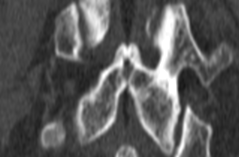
CT of the L4 vertebra, coronal slice.
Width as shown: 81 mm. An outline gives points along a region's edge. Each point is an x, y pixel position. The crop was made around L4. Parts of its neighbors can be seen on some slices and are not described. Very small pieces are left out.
Parts of L4 on this slice: the left transverse process, both superior articular processes, both laminae with the pars regions and both inferior articular processes.
{"left transverse process of L4": "outline 227,40 234,47 234,62 232,67 224,69 217,75 217,71 208,63 208,56 215,46", "right superior articular process of L4": "outline 69,2 77,2 80,7 81,27 86,41 84,50 75,52 58,49 52,37 55,19 61,8", "left superior articular process of L4": "outline 166,2 185,2 192,16 181,49 159,49 152,42 152,29", "right lamina and pars region of L4": "outline 52,37 59,49 72,52 82,49 83,62 72,64 70,61 58,61 55,69 50,71 52,79 45,79 45,73 50,69 49,59 53,56 54,51; outline 120,43 127,43 127,94 120,100 117,125 99,138 85,126 76,111 77,102 92,75 112,62", "left lamina and pars region of L4": "outline 191,23 196,42 204,53 211,53 208,62 217,70 217,81 203,88 193,72 187,70 180,77 179,88 184,108 165,111 154,122 150,138 138,125 127,95 127,43 137,43 145,63 152,67 158,58 156,47 180,49", "right inferior articular process of L4": "outline 75,109 84,118 84,123 89,130 96,132 99,137 91,147 80,147 72,138", "left inferior articular process of L4": "outline 168,108 184,110 176,133 175,155 163,156 149,139 154,121 159,120"}